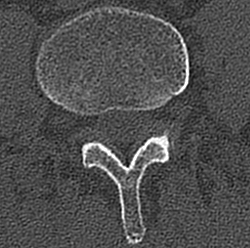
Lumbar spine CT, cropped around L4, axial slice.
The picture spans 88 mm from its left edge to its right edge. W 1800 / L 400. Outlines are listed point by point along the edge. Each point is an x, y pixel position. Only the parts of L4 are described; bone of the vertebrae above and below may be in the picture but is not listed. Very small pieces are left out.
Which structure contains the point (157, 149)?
The left lamina of L4.
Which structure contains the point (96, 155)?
The right lamina of L4.
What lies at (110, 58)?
The vertebral body of L4.
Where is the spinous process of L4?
Outline 127,177 142,178 140,195 147,233 142,242 134,245 125,240 118,192 112,181.
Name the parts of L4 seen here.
The vertebral body, both laminae and the spinous process.